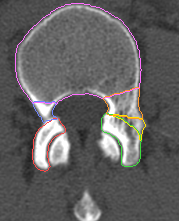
CT of the L4 vertebra, transverse slice, with outlines drawn in.
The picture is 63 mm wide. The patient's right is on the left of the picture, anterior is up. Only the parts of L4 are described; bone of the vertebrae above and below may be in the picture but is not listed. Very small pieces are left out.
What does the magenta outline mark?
The vertebral body of L4.
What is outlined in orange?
The left pedicle of L4.
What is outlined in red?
The right superior articular process of L4.
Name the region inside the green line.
The left superior articular process of L4.
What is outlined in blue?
The right pedicle of L4.
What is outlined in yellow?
The left lamina and pars region of L4.